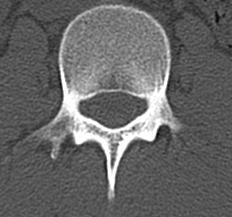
CT of the L3 vertebra, transverse slice.
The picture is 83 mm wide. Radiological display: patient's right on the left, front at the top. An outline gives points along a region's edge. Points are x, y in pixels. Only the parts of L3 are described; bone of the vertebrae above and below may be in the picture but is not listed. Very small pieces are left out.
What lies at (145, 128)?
The left lamina and pars region of L3.
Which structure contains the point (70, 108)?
The right pedicle of L3.
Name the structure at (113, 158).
The spinous process of L3.
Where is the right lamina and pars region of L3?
Outline 54,119 94,119 104,126 114,128 113,151 103,151 100,145 93,141 77,146 69,135 61,145 57,158 52,159 52,145 44,138 49,123.
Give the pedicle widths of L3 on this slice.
Widths on this slice: right pedicle about 7 mm, left pedicle about 8 mm.